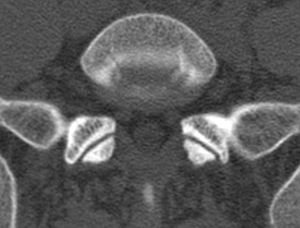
CT of the L5 vertebra, transverse slice.
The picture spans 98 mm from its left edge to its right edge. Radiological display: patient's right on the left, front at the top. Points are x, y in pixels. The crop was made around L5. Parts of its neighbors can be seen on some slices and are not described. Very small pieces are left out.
{"vertebral body of L5": "(156, 40)", "right inferior articular process of L5": "(102, 152)", "left inferior articular process of L5": "(200, 155)", "spinous process of L5": "(149, 194)"}
Parts of L5 on this slice: the vertebral body, both inferior articular processes and the spinous process.